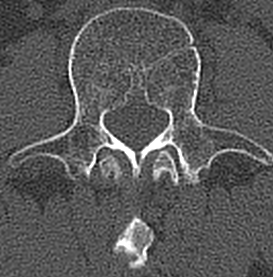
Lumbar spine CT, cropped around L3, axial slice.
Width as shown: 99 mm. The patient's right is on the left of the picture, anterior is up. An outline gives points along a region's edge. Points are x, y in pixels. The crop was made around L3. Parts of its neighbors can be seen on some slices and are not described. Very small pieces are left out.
Parts of L3 on this slice: the vertebral body, both pedicles, both transverse processes, both superior articular processes and both laminae with the pars regions. On this slice the pedicles lie about 22 mm apart.
Vertebral body of L3: outline (110, 8) (149, 8) (188, 24) (204, 56) (196, 104) (165, 113) (130, 105) (107, 116) (73, 106) (68, 45) (92, 16), leaving out outline (115, 12) (140, 12) (142, 16) (139, 17) (139, 21) (134, 24) (134, 21) (129, 20) (127, 16) (111, 20) (110, 17).
Right pedicle of L3: outline (73, 106) (106, 114) (104, 123) (109, 131) (62, 135) (60, 132) (73, 119).
Position of the left pedicle of L3: outline (191, 104) (196, 104) (198, 116) (211, 125) (211, 134) (177, 135) (175, 133) (164, 133) (163, 130) (167, 125) (165, 111) (185, 108).
Right transverse process of L3: outline (57, 133) (63, 135) (61, 138) (61, 155) (56, 160) (50, 157) (35, 157) (19, 168) (8, 165) (8, 157) (14, 151).
The left transverse process of L3 is at outline (211, 126) (243, 133) (247, 137) (262, 143) (272, 152) (272, 163) (263, 166) (243, 153) (218, 154) (210, 136), leaving out outline (230, 139) (241, 139) (247, 143) (247, 147) (230, 147) (227, 144).
Position of the right superior articular process of L3: outline (96, 151) (100, 154) (92, 173) (92, 179) (86, 180) (82, 176) (74, 178) (76, 167) (87, 154).
Position of the left superior articular process of L3: outline (179, 147) (189, 151) (200, 166) (201, 180) (196, 186) (190, 186) (184, 182) (176, 152).
The right lamina and pars region of L3 is at outline (109, 131) (135, 150) (135, 171) (122, 152) (104, 149) (100, 153) (95, 151) (88, 154) (76, 168) (73, 180) (56, 159) (61, 154) (61, 137) (71, 133).
Position of the left lamina and pars region of L3: outline (162, 132) (178, 135) (203, 135) (205, 133) (211, 136) (219, 155) (213, 161) (211, 167) (201, 172) (200, 167) (188, 151) (181, 147) (177, 151) (166, 146) (170, 145) (170, 143) (165, 143) (164, 148) (153, 151) (143, 161) (141, 171) (135, 172) (135, 151) (139, 151) (155, 135).